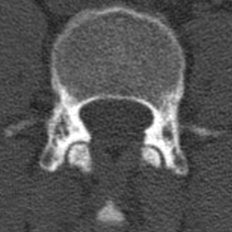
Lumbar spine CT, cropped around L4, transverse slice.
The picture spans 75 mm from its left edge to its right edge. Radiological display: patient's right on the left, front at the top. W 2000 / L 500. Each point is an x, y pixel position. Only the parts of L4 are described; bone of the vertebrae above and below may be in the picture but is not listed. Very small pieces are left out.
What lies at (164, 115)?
The left pedicle of L4.
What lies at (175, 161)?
The left superior articular process of L4.
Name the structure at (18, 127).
The right transverse process of L4.
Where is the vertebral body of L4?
(109, 52).
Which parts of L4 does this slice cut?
The vertebral body, both pedicles, both transverse processes, both superior articular processes and the right lamina and pars region.